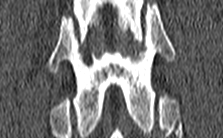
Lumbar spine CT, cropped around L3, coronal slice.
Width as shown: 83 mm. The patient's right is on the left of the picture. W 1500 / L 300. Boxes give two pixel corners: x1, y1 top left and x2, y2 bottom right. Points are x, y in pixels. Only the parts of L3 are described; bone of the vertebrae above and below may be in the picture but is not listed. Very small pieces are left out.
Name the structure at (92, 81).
The right lamina and pars region of L3.
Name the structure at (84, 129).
The right inferior articular process of L3.
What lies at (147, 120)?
The left inferior articular process of L3.
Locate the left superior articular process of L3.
Box x1=143 y1=2 x2=166 y2=50.
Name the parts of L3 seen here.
Both superior articular processes, both laminae with the pars regions and both inferior articular processes.